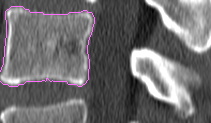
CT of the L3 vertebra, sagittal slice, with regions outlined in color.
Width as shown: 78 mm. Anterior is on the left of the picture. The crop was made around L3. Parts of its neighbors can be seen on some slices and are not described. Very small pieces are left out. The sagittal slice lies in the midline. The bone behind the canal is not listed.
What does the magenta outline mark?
The vertebral body of L3.